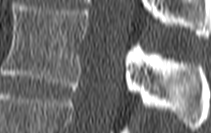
CT of the L1 vertebra, sagittal slice.
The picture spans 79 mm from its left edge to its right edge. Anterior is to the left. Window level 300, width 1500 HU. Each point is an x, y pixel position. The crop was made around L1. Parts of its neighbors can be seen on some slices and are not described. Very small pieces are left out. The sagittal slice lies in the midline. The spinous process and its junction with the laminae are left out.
Vertebral body of L1: (46, 44).
Of L1, the slice shows the vertebral body.